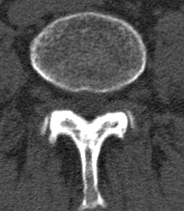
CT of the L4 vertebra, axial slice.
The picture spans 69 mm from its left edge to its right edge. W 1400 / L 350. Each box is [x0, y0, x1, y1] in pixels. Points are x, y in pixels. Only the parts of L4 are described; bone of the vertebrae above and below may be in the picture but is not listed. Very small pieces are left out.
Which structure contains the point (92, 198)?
The spinous process of L4.
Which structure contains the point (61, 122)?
The right lamina of L4.
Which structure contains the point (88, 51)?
The vertebral body of L4.
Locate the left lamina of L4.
Box [90, 111, 129, 157].
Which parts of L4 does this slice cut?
The vertebral body, both laminae and the spinous process.